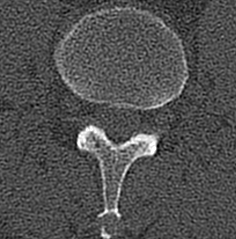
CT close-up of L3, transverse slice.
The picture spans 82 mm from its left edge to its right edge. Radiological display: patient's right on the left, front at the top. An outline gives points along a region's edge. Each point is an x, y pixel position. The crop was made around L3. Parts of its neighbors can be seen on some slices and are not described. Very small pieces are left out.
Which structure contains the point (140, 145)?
The left lamina of L3.
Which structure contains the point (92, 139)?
The right lamina of L3.
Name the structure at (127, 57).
The vertebral body of L3.
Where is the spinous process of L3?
Outline 101,167 129,168 119,206 122,217 117,222 118,234 111,238 102,238 99,233 103,221 98,219 98,213 103,210.
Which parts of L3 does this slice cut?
The vertebral body, both laminae and the spinous process.